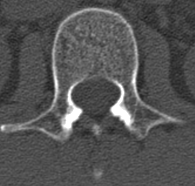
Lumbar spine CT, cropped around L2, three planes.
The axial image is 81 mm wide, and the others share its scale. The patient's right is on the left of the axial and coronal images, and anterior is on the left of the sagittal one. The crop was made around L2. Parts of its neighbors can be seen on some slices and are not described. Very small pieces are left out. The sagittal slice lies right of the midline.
Image 1, axial, parts of L2: the vertebral body, both pedicles, both transverse processes, both superior articular processes and both laminae with the pars regions.
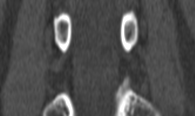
Image 2, coronal, parts of L2: both pedicles.
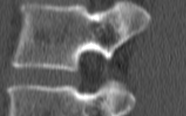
Image 3, sagittal, parts of L2: the vertebral body, the right pedicle, the right superior articular process, the right lamina and pars region and the right inferior articular process.
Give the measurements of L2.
Summary: On image 1 the right pedicle is about 8 mm wide and the left pedicle about 7 mm. The interpedicular distance on image 1 is about 20 mm.